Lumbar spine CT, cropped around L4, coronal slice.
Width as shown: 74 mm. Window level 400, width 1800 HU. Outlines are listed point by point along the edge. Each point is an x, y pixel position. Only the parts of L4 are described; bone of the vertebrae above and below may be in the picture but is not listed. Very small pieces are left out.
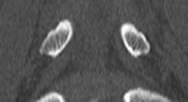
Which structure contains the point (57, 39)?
The right pedicle of L4.
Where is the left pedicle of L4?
Outline (123, 22) (133, 22) (144, 32) (150, 43) (150, 51) (146, 55) (134, 58) (126, 50) (120, 34) (120, 27).
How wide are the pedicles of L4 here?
Widths on this slice: right pedicle about 10 mm, left pedicle about 10 mm.